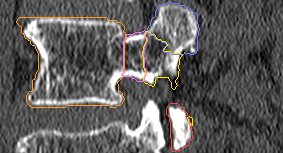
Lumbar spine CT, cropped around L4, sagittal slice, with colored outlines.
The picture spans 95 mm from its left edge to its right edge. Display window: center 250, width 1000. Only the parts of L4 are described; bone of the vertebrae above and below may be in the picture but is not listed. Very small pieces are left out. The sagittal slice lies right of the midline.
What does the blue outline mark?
The right superior articular process of L4.
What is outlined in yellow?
The right lamina and pars region of L4.
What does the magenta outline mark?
The right pedicle of L4.
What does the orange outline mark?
The vertebral body of L4.
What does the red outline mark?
The right inferior articular process of L4.